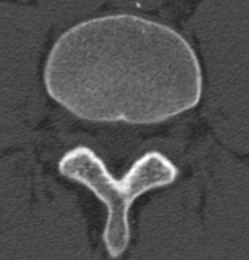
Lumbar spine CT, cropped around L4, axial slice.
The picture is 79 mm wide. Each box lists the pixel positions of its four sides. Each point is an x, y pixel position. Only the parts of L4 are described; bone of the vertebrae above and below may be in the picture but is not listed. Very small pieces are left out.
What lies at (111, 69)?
The vertebral body of L4.
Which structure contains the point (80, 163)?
The right lamina of L4.
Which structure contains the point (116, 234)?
The spinous process of L4.
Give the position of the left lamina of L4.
Box left=119, top=150, right=180, bottom=202.